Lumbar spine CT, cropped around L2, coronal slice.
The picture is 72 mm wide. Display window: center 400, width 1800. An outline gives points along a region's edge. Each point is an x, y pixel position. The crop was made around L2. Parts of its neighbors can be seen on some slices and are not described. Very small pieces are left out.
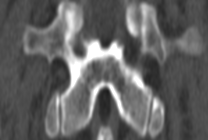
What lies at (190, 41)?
The left transverse process of L2.
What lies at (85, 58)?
The right lamina and pars region of L2.
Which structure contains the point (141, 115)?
The left inferior articular process of L2.
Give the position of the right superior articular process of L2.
Outline 61,0 76,3 82,25 80,34 73,40 54,41 45,32 57,15.
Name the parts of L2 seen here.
Both transverse processes, both superior articular processes, both laminae with the pars regions and both inferior articular processes.